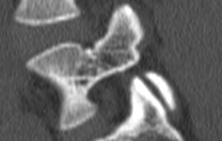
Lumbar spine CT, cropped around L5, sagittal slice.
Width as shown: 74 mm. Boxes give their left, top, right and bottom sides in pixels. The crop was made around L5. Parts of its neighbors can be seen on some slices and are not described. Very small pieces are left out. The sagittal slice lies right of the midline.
- Of L5, the slice shows the vertebral body, the right pedicle, the right superior articular process, the right lamina and pars region and the right inferior articular process.
The vertebral body of L5 is at box left=24, top=41, right=99, bottom=132.
The right pedicle of L5 is at box left=90, top=32, right=118, bottom=89.
Right superior articular process of L5: box left=106, top=2, right=144, bottom=47.
Right lamina and pars region of L5, in 2 parts: box left=112, top=35, right=141, bottom=74; box left=144, top=70, right=168, bottom=83.
Position of the right inferior articular process of L5: box left=151, top=82, right=176, bottom=112.